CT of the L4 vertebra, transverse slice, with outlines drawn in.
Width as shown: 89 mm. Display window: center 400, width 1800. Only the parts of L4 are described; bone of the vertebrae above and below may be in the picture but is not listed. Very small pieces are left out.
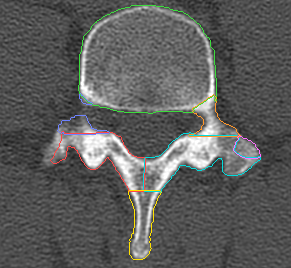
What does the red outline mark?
The right lamina and pars region of L4.
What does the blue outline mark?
The right pedicle of L4.
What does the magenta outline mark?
The left transverse process of L4.
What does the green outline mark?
The vertebral body of L4.
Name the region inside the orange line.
The left pedicle of L4.
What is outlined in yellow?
The spinous process of L4.
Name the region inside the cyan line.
The left lamina and pars region of L4.